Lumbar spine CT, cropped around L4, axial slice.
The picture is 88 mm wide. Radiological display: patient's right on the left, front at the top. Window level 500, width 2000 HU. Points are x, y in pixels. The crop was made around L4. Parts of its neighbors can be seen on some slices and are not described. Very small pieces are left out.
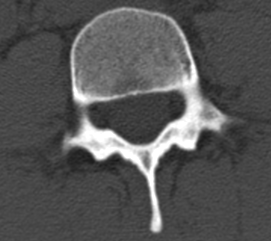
Of L4, the slice shows the vertebral body, both pedicles, both laminae with the pars regions and the spinous process.
Vertebral body of L4: (126, 51).
Right pedicle of L4: (84, 121).
Left pedicle of L4: (196, 104).
The right lamina and pars region of L4 is at (101, 143).
Position of the left lamina and pars region of L4: (184, 133).
The spinous process of L4 is at (155, 221).